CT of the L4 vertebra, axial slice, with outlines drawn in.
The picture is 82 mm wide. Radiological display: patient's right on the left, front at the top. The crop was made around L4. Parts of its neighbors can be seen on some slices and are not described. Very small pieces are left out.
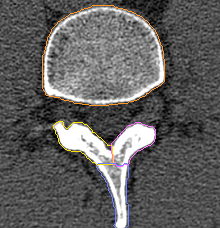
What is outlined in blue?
The spinous process of L4.
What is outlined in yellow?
The right lamina of L4.
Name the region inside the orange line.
The vertebral body of L4.
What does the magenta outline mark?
The left lamina of L4.